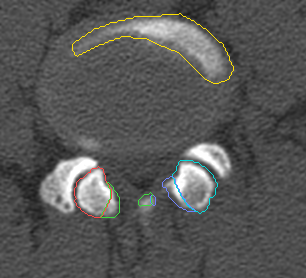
Lumbar spine CT, cropped around L4, axial slice, with regions outlined in color.
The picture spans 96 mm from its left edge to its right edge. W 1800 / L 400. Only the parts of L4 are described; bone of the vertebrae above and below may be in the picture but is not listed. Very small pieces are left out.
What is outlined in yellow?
The vertebral body of L4.
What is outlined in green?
The right lamina of L4.
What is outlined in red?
The right inferior articular process of L4.
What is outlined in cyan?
The left inferior articular process of L4.
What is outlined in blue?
The left lamina of L4.